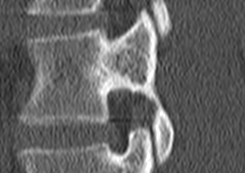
Lumbar spine CT, cropped around L2, sagittal slice.
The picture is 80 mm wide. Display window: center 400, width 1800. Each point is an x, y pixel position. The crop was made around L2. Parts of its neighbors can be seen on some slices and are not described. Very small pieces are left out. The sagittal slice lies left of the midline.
- The slice cuts L2 through the vertebral body, the left pedicle, the left superior articular process, the left lamina and pars region and the left inferior articular process.
Vertebral body of L2: (68, 86).
The left pedicle of L2 is at (114, 70).
Position of the left superior articular process of L2: (143, 32).
Position of the left lamina and pars region of L2: (142, 63).
Left inferior articular process of L2: (164, 134).